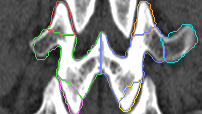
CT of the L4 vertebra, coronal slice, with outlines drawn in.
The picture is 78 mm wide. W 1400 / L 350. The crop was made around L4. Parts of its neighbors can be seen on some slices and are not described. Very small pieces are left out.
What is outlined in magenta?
The right inferior articular process of L4.
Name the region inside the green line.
The right lamina and pars region of L4.
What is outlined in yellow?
The left inferior articular process of L4.
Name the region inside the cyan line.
The left transverse process of L4.
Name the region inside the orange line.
The left superior articular process of L4.
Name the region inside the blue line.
The left lamina and pars region of L4.
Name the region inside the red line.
The right superior articular process of L4.